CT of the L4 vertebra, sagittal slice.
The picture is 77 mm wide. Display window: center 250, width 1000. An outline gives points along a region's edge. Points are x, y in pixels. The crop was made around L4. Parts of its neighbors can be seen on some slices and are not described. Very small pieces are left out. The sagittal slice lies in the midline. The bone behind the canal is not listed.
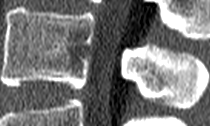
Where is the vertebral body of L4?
Outline (14, 7) (33, 13) (95, 15) (94, 39) (83, 52) (89, 59) (88, 81) (83, 89) (55, 81) (27, 81) (21, 86) (1, 83) (4, 18).